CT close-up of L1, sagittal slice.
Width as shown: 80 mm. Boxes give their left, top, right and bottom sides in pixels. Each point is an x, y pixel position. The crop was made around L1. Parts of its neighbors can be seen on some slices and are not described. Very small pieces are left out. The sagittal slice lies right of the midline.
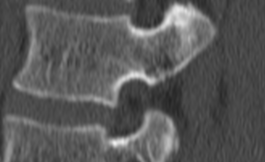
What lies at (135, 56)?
The right pedicle of L1.
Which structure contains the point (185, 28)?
The right superior articular process of L1.
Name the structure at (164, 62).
The right lamina and pars region of L1.
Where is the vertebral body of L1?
Box left=13, top=2, right=133, bottom=108.
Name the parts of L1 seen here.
The vertebral body, the right pedicle, the right superior articular process and the right lamina and pars region.